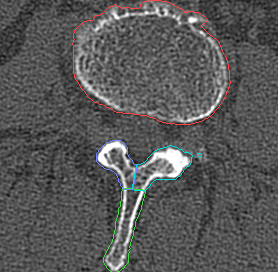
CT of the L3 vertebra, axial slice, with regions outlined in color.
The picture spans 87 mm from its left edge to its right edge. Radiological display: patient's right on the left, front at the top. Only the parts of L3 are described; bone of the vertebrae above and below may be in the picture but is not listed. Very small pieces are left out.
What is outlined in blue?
The right lamina of L3.
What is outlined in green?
The spinous process of L3.
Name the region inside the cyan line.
The left lamina of L3.
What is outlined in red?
The vertebral body of L3.